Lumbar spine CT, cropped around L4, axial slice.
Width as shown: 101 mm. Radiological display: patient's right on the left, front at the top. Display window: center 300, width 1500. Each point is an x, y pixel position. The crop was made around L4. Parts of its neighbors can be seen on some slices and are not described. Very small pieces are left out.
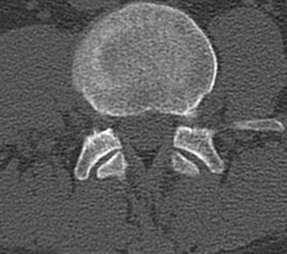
Parts of L4 on this slice: the vertebral body, the left pedicle, the left transverse process, both superior articular processes and the left lamina and pars region.
Position of the vertebral body of L4: (144, 57).
Left pedicle of L4: (190, 116).
Position of the left transverse process of L4: (263, 124).
Right superior articular process of L4: (96, 146).
Left superior articular process of L4: (197, 143).
The left lamina and pars region of L4 is at (212, 132).